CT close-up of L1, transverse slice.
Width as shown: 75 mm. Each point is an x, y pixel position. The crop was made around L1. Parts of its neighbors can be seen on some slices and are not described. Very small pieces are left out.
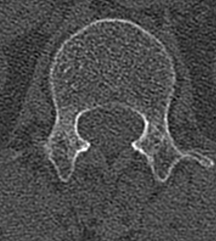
Findings: Parts of L1 on this slice: the vertebral body, both pedicles, the left transverse process, both superior articular processes and both laminae with the pars regions. On this slice the left pedicle is about 9 mm wide.
Vertebral body of L1: (110, 62).
Right pedicle of L1: (59, 124).
Left pedicle of L1: (154, 125).
The left transverse process of L1 is at (181, 153).
Position of the right superior articular process of L1: (64, 166).
Left superior articular process of L1: (160, 168).
Position of the right lamina and pars region of L1: (56, 143).
Left lamina and pars region of L1: (166, 144).